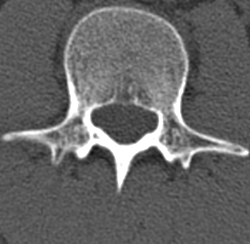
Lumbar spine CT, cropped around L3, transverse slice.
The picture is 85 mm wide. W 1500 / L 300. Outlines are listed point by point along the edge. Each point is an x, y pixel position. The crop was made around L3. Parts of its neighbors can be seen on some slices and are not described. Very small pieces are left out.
The vertebral body of L3 is at outline 112,4 149,9 179,27 191,54 179,108 153,114 68,101 64,41 84,13.
Right pedicle of L3: outline 69,100 96,109 92,114 95,126 57,128 55,125 65,116.
Position of the left pedicle of L3: outline 180,105 184,118 194,130 192,134 155,128 157,118 154,110 171,109.
Right transverse process of L3: outline 50,126 57,129 48,146 31,140 8,141 4,137 14,131.
Position of the left transverse process of L3: outline 194,131 241,143 249,149 249,155 232,157 215,153 198,154 192,134.
The right lamina and pars region of L3 is at outline 91,126 105,129 117,141 124,143 122,167 114,165 110,154 98,146 92,150 87,159 78,160 71,153 60,166 50,163 48,144 57,128.
Left lamina and pars region of L3: outline 155,128 193,135 198,154 192,160 189,170 181,169 175,162 172,164 166,162 156,149 150,149 138,155 130,168 122,167 124,143 131,143.
Position of the spinous process of L3: outline 114,165 130,168 121,192 117,192 115,186.
The slice cuts L3 through the vertebral body, both pedicles, both transverse processes, both laminae with the pars regions and the spinous process. Width of the left pedicle on this slice: about 9 mm.